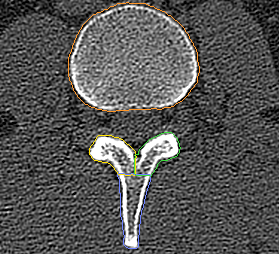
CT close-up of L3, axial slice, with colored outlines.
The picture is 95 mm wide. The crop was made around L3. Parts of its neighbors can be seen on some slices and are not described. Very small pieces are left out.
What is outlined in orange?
The vertebral body of L3.
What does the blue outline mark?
The spinous process of L3.
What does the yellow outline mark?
The right lamina of L3.
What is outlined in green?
The left lamina of L3.